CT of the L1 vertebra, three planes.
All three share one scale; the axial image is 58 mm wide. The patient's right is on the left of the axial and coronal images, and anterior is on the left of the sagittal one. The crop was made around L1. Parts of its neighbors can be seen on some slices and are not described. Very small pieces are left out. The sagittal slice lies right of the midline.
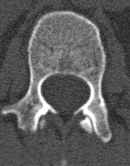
Image 1, axial, parts of L1: the vertebral body, both pedicles, the right transverse process, both superior articular processes and both laminae with the pars regions.
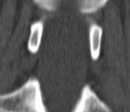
Image 2, coronal, parts of L1: both pedicles.
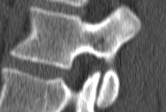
Image 3, sagittal, parts of L1: the vertebral body, the right pedicle, the right superior articular process, the right lamina and pars region and the right inferior articular process.
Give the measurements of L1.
Width of the right pedicle on image 1: about 6 mm.